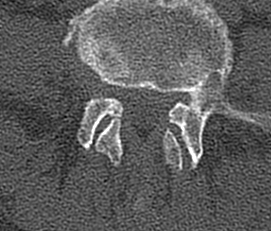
CT close-up of L4, axial slice.
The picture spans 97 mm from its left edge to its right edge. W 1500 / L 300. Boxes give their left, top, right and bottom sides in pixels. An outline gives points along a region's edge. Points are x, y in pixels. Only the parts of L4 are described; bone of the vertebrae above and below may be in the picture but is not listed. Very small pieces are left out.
The right lamina of L4 is at box left=104, top=133, right=124, bottom=167.
The left lamina of L4 is at outline (163, 138) (179, 170) (173, 170) (165, 163) (163, 157).
Right inferior articular process of L4: box left=94, top=119, right=121, bottom=153.
The left inferior articular process of L4 is at box left=164, top=128, right=184, bottom=169.
Of L4, the slice shows both laminae and both inferior articular processes.